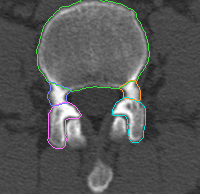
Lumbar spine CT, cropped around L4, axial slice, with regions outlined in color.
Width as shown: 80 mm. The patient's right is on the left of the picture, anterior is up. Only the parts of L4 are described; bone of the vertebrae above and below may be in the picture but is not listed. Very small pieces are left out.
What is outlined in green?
The vertebral body of L4.
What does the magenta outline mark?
The right superior articular process of L4.
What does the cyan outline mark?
The left superior articular process of L4.
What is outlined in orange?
The left pedicle of L4.
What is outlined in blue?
The right pedicle of L4.